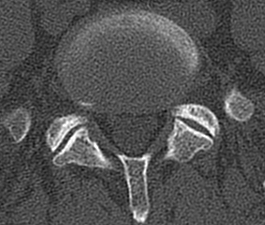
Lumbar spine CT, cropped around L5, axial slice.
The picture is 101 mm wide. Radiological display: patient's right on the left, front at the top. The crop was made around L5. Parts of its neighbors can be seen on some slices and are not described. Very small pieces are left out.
The slice cuts L5 through the vertebral body, both laminae, both inferior articular processes and the spinous process.